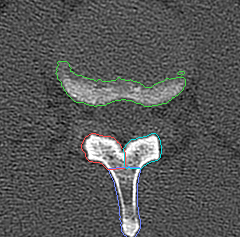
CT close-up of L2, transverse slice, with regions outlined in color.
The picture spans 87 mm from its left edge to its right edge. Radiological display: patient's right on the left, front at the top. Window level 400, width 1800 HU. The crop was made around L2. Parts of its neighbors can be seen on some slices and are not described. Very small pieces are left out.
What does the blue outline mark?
The spinous process of L2.
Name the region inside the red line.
The right lamina of L2.
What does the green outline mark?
The vertebral body of L2.
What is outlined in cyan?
The left lamina of L2.